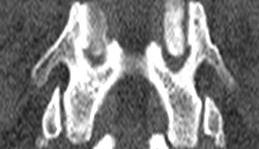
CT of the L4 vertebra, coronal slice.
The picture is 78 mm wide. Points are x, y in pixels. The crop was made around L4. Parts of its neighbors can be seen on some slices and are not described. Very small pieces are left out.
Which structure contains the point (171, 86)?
The left lamina and pars region of L4.
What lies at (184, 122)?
The left inferior articular process of L4.
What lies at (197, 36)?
The left superior articular process of L4.
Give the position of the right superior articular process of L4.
(84, 30).